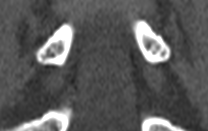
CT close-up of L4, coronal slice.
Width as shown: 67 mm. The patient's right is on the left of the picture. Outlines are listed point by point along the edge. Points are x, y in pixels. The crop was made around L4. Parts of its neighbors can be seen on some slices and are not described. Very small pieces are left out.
The right pedicle of L4 is at outline (65, 23) (72, 23) (77, 28) (72, 38) (73, 44) (66, 64) (39, 65) (36, 61) (37, 47) (43, 45) (48, 37).
Left pedicle of L4: outline (134, 23) (148, 23) (164, 37) (171, 49) (171, 57) (164, 65) (150, 65) (142, 57) (132, 28).
Findings: The slice cuts L4 through both pedicles. Widths on this slice: right pedicle about 10 mm, left pedicle about 9 mm.